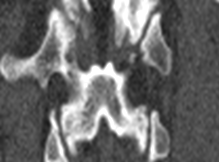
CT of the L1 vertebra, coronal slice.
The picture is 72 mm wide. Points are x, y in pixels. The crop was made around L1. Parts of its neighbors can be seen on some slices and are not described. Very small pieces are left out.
Parts of L1 on this slice: the right transverse process, both superior articular processes, both laminae with the pars regions and both inferior articular processes.
{"right transverse process of L1": "(12, 68)", "right superior articular process of L1": "(59, 37)", "left superior articular process of L1": "(152, 44)", "right lamina and pars region of L1": "(85, 87)", "left lamina and pars region of L1": "(119, 113); (164, 64)", "right inferior articular process of L1": "(68, 125)", "left inferior articular process of L1": "(140, 133)"}